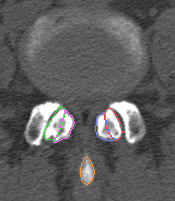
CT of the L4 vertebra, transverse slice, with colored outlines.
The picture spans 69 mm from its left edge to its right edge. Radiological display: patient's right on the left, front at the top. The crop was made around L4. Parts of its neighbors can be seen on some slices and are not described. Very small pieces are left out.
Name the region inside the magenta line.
The right lamina of L4.
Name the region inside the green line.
The right inferior articular process of L4.
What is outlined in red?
The left inferior articular process of L4.
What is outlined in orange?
The spinous process of L4.
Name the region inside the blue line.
The left lamina of L4.